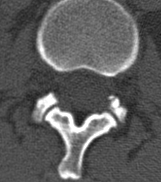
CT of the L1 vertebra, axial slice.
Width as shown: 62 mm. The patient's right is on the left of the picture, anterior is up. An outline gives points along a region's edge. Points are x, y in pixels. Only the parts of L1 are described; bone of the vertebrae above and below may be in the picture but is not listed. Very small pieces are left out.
Parts of L1 on this slice: both laminae, both inferior articular processes and the spinous process.
{"right lamina of L1": "outline (60, 111) (72, 113) (76, 123) (80, 125) (77, 140) (62, 139) (50, 126)", "left lamina of L1": "outline (91, 114) (103, 114) (115, 127) (98, 138) (77, 140) (80, 125)", "right inferior articular process of L1": "outline (54, 107) (59, 107) (61, 110) (54, 122) (50, 124) (45, 122) (44, 116) (47, 111)", "left inferior articular process of L1": "outline (104, 112) (110, 113) (116, 119) (117, 126) (112, 126) (103, 117)", "spinous process of L1": "outline (64, 138) (72, 140) (94, 139) (88, 147) (84, 157) (82, 180) (62, 180) (58, 176) (57, 166) (66, 151)"}